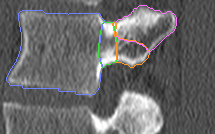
Lumbar spine CT, cropped around L1, sagittal slice, with colored outlines.
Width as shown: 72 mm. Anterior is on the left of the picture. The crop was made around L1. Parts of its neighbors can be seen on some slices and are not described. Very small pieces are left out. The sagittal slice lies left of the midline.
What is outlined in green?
The left pedicle of L1.
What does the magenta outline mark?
The left superior articular process of L1.
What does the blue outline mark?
The vertebral body of L1.
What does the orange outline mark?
The left lamina and pars region of L1.